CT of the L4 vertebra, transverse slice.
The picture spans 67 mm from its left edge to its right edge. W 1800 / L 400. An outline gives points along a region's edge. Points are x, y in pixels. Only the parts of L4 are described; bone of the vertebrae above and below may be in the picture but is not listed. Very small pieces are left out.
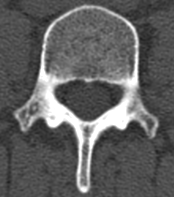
Of L4, the slice shows the vertebral body, both pedicles, both transverse processes, both laminae with the pars regions and the spinous process.
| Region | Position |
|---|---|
| vertebral body of L4 | outline 82,4 111,9 137,27 139,81 59,86 36,79 47,26 |
| right pedicle of L4 | outline 37,79 59,85 55,88 54,93 61,106 33,106 27,102 30,99 |
| left pedicle of L4 | outline 137,81 144,105 140,107 117,106 122,96 122,90 119,84 |
| right transverse process of L4 | outline 25,102 33,105 32,111 23,118 13,118 14,111 |
| left transverse process of L4 | outline 144,105 160,119 158,126 150,124 141,115 140,106 |
| right lamina and pars region of L4 | outline 62,105 87,119 86,140 76,140 75,132 69,124 50,129 43,122 34,122 33,126 23,131 17,119 22,118 31,111 33,106 |
| left lamina and pars region of L4 | outline 110,106 139,106 141,114 151,124 157,126 156,137 152,139 146,137 144,128 134,121 125,131 115,128 107,129 99,136 96,143 87,140 87,119 97,118 |
| spinous process of L4 | outline 87,139 94,141 95,146 92,156 91,188 88,193 82,193 75,185 77,140 |